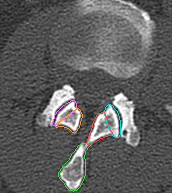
Lumbar spine CT, cropped around L2, transverse slice, with colored outlines.
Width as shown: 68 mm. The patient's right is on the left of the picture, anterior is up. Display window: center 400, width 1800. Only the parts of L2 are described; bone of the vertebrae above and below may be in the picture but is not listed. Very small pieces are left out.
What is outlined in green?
The spinous process of L2.
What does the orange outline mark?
The right lamina of L2.
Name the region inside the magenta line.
The right inferior articular process of L2.
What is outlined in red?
The left lamina of L2.
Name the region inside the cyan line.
The left inferior articular process of L2.